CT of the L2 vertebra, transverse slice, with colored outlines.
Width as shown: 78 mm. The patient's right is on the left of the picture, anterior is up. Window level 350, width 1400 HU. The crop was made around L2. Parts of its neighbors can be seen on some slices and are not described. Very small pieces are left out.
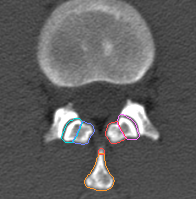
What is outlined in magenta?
The left inferior articular process of L2.
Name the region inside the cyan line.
The right inferior articular process of L2.
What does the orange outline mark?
The spinous process of L2.
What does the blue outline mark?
The right lamina of L2.
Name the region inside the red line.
The left lamina of L2.